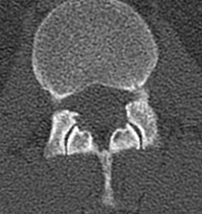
Lumbar spine CT, cropped around L1, transverse slice.
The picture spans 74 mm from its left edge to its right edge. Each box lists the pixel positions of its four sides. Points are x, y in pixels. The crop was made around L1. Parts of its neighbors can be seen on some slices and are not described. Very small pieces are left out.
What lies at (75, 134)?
The right inferior articular process of L1.
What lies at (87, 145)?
The right lamina of L1.
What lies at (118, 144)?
The left lamina of L1.
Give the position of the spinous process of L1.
Box left=102, top=163, right=116, bottom=206.
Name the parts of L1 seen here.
Both laminae, both inferior articular processes and the spinous process.